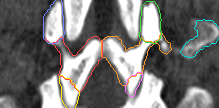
CT close-up of L4, coronal slice, with regions outlined in color.
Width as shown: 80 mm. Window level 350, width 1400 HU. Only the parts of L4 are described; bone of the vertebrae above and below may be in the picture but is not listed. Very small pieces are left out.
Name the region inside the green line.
The left superior articular process of L4.
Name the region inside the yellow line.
The right inferior articular process of L4.
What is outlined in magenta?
The left inferior articular process of L4.
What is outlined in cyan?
The left transverse process of L4.
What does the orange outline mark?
The left lamina and pars region of L4.
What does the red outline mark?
The right lamina and pars region of L4.
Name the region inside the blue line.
The right superior articular process of L4.